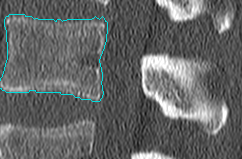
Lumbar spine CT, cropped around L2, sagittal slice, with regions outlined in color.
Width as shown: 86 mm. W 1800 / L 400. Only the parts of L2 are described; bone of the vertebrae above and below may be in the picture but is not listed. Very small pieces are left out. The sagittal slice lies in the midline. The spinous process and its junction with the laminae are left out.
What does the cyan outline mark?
The vertebral body of L2.